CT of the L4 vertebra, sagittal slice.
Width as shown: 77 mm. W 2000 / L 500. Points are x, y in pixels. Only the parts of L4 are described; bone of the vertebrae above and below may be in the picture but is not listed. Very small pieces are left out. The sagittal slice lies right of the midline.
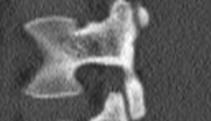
Findings: Parts of L4 on this slice: the vertebral body, the right pedicle, the right superior articular process, the right lamina and pars region and the right inferior articular process.
Position of the vertebral body of L4: (60, 35).
Right pedicle of L4: (89, 54).
The right superior articular process of L4 is at (121, 25).
The right lamina and pars region of L4 is at (114, 54).
The right inferior articular process of L4 is at (136, 104).